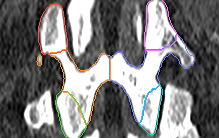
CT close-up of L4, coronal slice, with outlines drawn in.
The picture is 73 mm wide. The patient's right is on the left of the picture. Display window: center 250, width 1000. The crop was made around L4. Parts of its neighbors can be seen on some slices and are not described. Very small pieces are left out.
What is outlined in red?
The right superior articular process of L4.
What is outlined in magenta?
The left superior articular process of L4.
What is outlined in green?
The right inferior articular process of L4.
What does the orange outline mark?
The right lamina and pars region of L4.
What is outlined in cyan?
The left inferior articular process of L4.
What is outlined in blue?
The left lamina and pars region of L4.